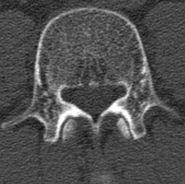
CT close-up of L4, three planes.
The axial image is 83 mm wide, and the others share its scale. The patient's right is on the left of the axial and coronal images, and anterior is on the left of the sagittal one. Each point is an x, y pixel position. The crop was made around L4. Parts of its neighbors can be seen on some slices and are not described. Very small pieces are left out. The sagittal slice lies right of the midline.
Image 1, axial, parts of L4: vertebral body of L4 at (88, 46); right pedicle of L4 at (41, 93); left pedicle of L4 at (143, 87); right transverse process of L4 at (30, 112); left transverse process of L4 at (155, 101); right superior articular process of L4 at (60, 112); left superior articular process of L4 at (136, 124); right lamina and pars region of L4 at (78, 112); left lamina and pars region of L4 at (141, 105).
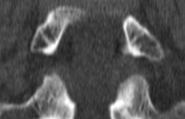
Image 2, coronal, parts of L4: vertebral body of L4 at (63, 16); right pedicle of L4 at (47, 37); left pedicle of L4 at (137, 41); left transverse process of L4 at (158, 50).
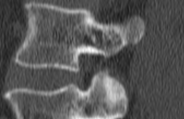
Image 3, sagittal, parts of L4: vertebral body of L4 at (54, 39); right pedicle of L4 at (92, 45); right superior articular process of L4 at (131, 32); right lamina and pars region of L4 at (110, 46); right inferior articular process of L4 at (121, 86).
- Widths on image 1: right pedicle about 13 mm, left pedicle about 12 mm.
- The interpedicular distance on image 1 is about 29 mm.
- Midline anteroposterior diameter of the bony canal: about 13 mm.